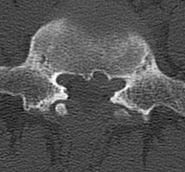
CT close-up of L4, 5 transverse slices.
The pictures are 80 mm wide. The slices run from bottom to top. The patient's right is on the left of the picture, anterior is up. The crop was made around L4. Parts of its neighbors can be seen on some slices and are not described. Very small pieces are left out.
Image 1, axial, parts of L4: both inferior articular processes.
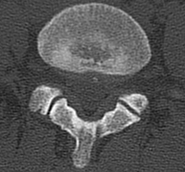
Image 2, axial, parts of L4: the vertebral body, both laminae, both inferior articular processes and the spinous process.
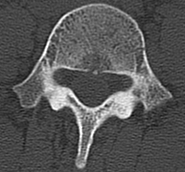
Image 3, axial, parts of L4: the vertebral body, both pedicles, both transverse processes, both laminae with the pars regions and the spinous process.
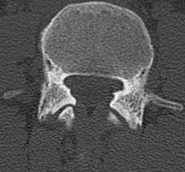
Image 4, axial, parts of L4: the vertebral body, both pedicles, both transverse processes, both superior articular processes and both laminae with the pars regions.
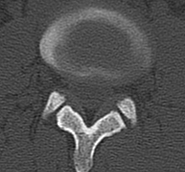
Image 5, axial, parts of L4: both superior articular processes.
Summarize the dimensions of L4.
- On image 4 the right pedicle is about 9 mm wide and the left pedicle about 11 mm.
- On image 4 the pedicles lie about 25 mm apart.
- Midline anteroposterior diameter of the bony canal: about 14 mm.
- The vertebral body measures about 46 mm across at its waist and 30 mm from front to back.